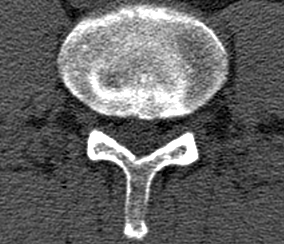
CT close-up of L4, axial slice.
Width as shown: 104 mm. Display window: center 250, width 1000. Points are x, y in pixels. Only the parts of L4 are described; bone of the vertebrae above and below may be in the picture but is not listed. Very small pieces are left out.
The slice cuts L4 through the vertebral body, both laminae and the spinous process.
{"vertebral body of L4": "(143, 61)", "right lamina of L4": "(101, 147)", "left lamina of L4": "(182, 150)", "spinous process of L4": "(136, 202)"}